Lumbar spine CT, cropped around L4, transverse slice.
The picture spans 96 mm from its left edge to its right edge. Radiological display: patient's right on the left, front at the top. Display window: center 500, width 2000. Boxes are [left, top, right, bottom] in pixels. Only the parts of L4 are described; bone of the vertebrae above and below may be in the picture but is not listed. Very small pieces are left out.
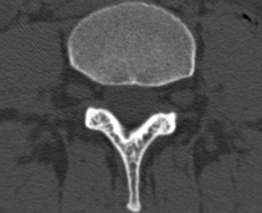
The vertebral body of L4 is at box [66, 0, 197, 88].
Right lamina of L4: box [84, 106, 133, 157].
Position of the left lamina of L4: box [133, 111, 178, 157].
Position of the spinous process of L4: box [121, 156, 143, 212].
Of L4, the slice shows the vertebral body, both laminae and the spinous process.